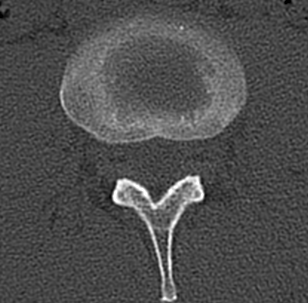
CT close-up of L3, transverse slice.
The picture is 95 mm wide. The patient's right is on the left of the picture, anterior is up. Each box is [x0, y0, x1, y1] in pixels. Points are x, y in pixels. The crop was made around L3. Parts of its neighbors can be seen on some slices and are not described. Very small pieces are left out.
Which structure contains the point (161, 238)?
The spinous process of L3.
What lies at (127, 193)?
The right lamina of L3.
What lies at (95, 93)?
The vertebral body of L3.
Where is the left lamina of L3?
Box [158, 174, 206, 226].